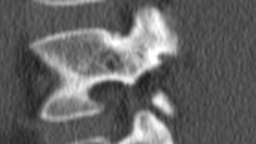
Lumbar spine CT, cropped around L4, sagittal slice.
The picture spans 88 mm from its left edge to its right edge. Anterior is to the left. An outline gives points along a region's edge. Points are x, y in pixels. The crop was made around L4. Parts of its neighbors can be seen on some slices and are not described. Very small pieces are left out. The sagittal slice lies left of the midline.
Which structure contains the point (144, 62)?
The left lamina and pars region of L4.
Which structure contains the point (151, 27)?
The left superior articular process of L4.
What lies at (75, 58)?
The vertebral body of L4.
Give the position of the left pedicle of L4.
Outline 113,31 130,34 132,37 132,83 120,85 116,81 111,81 98,85 100,69 105,61 102,56.